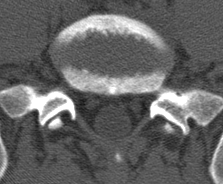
CT close-up of L5, 6 axial slices.
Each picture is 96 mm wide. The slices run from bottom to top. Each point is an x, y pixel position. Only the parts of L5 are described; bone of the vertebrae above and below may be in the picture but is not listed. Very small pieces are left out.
Image 1, axial, parts of L5: vertebral body of L5 at (122, 26); right inferior articular process of L5 at (56, 124); left inferior articular process of L5 at (168, 127).
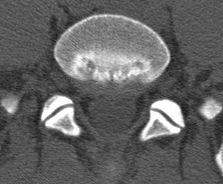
Image 2, axial, parts of L5: vertebral body of L5 at (107, 47); right lamina of L5 at (74, 129); left lamina of L5 at (148, 131); right inferior articular process of L5 at (62, 120); left inferior articular process of L5 at (165, 128).
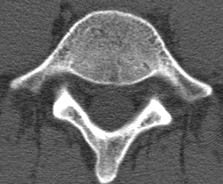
Image 3, axial, parts of L5: vertebral body of L5 at (110, 47); right pedicle of L5 at (37, 76); left pedicle of L5 at (180, 79); right transverse process of L5 at (21, 80); left transverse process of L5 at (204, 89); right lamina and pars region of L5 at (65, 108); left lamina and pars region of L5 at (156, 113); spinous process of L5 at (108, 160).
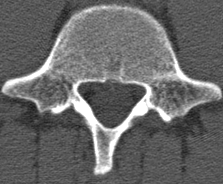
Image 4, axial, parts of L5: vertebral body of L5 at (100, 43); right pedicle of L5 at (52, 77); left pedicle of L5 at (176, 81); right transverse process of L5 at (25, 87); left transverse process of L5 at (198, 92); right lamina and pars region of L5 at (56, 101); left lamina and pars region of L5 at (170, 105); spinous process of L5 at (104, 149).
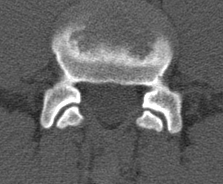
Image 5, axial, parts of L5: vertebral body of L5 at (102, 64); right pedicle of L5 at (64, 80); left pedicle of L5 at (159, 84); right superior articular process of L5 at (55, 99); left superior articular process of L5 at (164, 101).
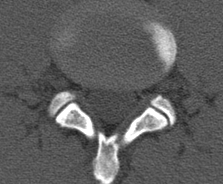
Image 6, axial, parts of L5: right superior articular process of L5 at (60, 99); left superior articular process of L5 at (159, 101).
Midline anteroposterior diameter of the bony canal: about 19 mm.